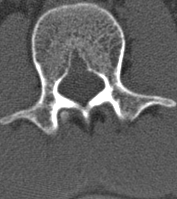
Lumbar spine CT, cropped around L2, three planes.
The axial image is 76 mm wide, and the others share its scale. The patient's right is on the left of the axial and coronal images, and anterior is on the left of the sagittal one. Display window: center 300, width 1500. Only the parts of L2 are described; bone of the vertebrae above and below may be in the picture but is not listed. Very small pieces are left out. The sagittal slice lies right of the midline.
Image 1, axial, parts of L2: the vertebral body, both pedicles, both transverse processes, both superior articular processes and both laminae with the pars regions.
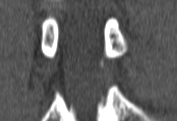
Image 2, coronal, parts of L2: both pedicles.
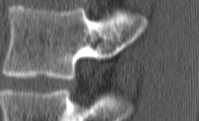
Image 3, sagittal, parts of L2: the vertebral body, the right pedicle, the right superior articular process and the right lamina and pars region.
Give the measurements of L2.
Widths on image 1: right pedicle about 8 mm, left pedicle about 8 mm. On image 1 the pedicles lie about 18 mm apart. Midline anteroposterior diameter of the bony canal: about 14 mm.